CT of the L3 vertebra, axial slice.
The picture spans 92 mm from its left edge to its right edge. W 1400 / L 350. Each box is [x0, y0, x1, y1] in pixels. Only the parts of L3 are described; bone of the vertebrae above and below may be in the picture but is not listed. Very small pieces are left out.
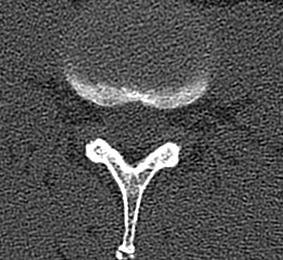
{"vertebral body of L3": "box [57, 50, 212, 111]", "right lamina of L3": "box [84, 137, 133, 183]", "left lamina of L3": "box [132, 142, 182, 184]", "spinous process of L3": "box [115, 182, 148, 259]"}
Parts of L3 on this slice: the vertebral body, both laminae and the spinous process.